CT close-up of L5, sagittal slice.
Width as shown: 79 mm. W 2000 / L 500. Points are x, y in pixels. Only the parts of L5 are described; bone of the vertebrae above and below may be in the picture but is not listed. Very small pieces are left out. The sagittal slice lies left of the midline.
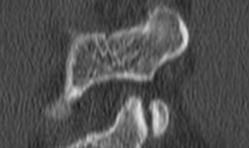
- Of L5, the slice shows the vertebral body, the left pedicle, the left superior articular process, the left lamina and pars region and the left inferior articular process.
Vertebral body of L5: (76, 69).
The left pedicle of L5 is at (107, 56).
The left superior articular process of L5 is at (164, 28).
Left lamina and pars region of L5: (145, 63).
Left inferior articular process of L5: (159, 123).